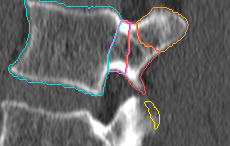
CT of the L2 vertebra, sagittal slice, with regions outlined in color.
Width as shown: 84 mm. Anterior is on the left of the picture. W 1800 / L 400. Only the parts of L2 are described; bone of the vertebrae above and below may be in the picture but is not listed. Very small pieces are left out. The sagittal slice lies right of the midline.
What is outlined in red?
The right lamina and pars region of L2.
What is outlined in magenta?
The right pedicle of L2.
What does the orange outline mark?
The right superior articular process of L2.
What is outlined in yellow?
The right inferior articular process of L2.
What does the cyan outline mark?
The vertebral body of L2.